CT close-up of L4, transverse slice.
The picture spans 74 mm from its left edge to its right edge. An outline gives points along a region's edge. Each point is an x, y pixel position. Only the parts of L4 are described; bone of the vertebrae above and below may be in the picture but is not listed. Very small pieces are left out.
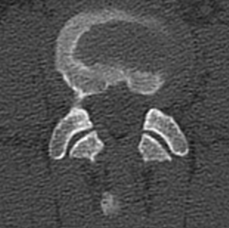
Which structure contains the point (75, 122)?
The right superior articular process of L4.
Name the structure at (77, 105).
The right pedicle of L4.
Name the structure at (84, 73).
The vertebral body of L4.
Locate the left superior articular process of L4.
Outline 152,107 176,119 189,142 189,155 173,155 158,136 143,130 144,116.